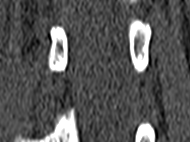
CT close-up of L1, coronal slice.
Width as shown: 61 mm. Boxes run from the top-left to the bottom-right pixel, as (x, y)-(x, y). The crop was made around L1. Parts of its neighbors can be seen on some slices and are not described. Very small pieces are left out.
{"right pedicle of L1": "box (47, 27)-(68, 71)", "left pedicle of L1": "box (129, 23)-(151, 71)"}
Of L1, the slice shows both pedicles.